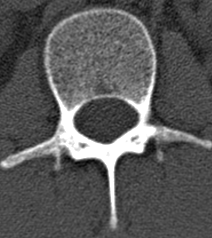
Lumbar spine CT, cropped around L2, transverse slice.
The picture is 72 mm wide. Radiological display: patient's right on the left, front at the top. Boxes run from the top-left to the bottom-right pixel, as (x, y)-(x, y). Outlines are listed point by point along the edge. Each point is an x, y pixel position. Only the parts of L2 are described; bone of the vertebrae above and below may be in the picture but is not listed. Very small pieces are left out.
The slice cuts L2 through the vertebral body, both pedicles, both transverse processes, both laminae with the pars regions and the spinous process. On this slice the left pedicle is about 4 mm wide.
{"vertebral body of L2": "box (44, 7)-(157, 110)", "right pedicle of L2": "box (56, 106)-(78, 129)", "left pedicle of L2": "box (130, 97)-(152, 125)", "right transverse process of L2": "outline (39, 144) (37, 155) (30, 160) (12, 168) (0, 167) (0, 162) (5, 157)", "left transverse process of L2": "box (169, 128)-(211, 148)", "right lamina and pars region of L2": "box (36, 128)-(109, 169)", "left lamina and pars region of L2": "box (107, 124)-(172, 166)", "spinous process of L2": "box (105, 165)-(118, 229)"}